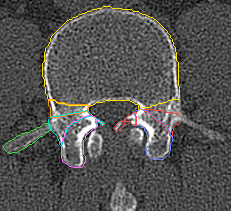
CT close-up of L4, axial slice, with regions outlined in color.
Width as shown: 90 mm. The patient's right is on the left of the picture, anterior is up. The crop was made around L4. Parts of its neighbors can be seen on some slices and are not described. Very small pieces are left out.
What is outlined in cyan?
The right lamina and pars region of L4.
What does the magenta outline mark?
The right superior articular process of L4.
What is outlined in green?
The right transverse process of L4.
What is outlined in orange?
The right pedicle of L4.
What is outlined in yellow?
The vertebral body of L4.
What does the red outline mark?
The left lamina and pars region of L4.
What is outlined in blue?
The left superior articular process of L4.